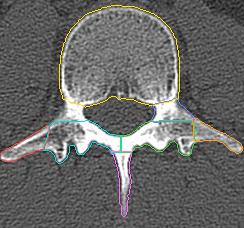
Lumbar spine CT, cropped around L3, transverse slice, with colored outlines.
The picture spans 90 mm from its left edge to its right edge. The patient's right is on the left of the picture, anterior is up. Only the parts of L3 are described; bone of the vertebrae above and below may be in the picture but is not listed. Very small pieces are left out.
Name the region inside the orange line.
The left transverse process of L3.
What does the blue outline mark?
The left pedicle of L3.
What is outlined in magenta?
The spinous process of L3.
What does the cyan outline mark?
The right lamina and pars region of L3.
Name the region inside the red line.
The right transverse process of L3.
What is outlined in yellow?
The vertebral body of L3.
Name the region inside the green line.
The left lamina and pars region of L3.